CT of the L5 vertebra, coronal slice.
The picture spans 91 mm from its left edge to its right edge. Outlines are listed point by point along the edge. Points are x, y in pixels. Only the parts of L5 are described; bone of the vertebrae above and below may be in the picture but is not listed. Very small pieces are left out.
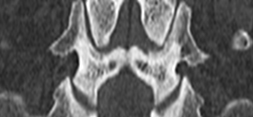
Left transverse process of L5: outline 241,30 248,32 252,44 248,49 235,50 231,42.
Position of the right superior articular process of L5: outline 77,0 83,0 89,20 86,23 86,28 91,44 67,44 65,41 60,41 68,24 70,7.
Left superior articular process of L5: outline 178,2 185,2 191,7 192,25 190,31 195,40 186,41 182,44 166,44 167,32 171,31 169,29 172,23 170,17 175,15.
Right lamina and pars region of L5: outline 58,39 68,44 105,44 93,48 99,54 128,46 128,74 117,74 96,91 97,87 84,83 83,77 74,77 79,64 74,52 57,57 49,50 49,45.
Left lamina and pars region of L5: outline 195,40 199,48 208,56 205,59 208,63 201,63 198,66 179,63 176,73 181,77 172,77 170,83 157,85 153,89 139,77 128,74 128,46 148,52 161,49 161,47 156,46 159,44 181,44.
Position of the right inferior articular process of L5: outline 74,77 84,77 85,83 92,83 97,86 98,96 95,105 91,105 73,85.
Position of the left inferior articular process of L5: outline 171,77 181,77 181,80 166,101 161,106 155,105 153,88 162,83 169,83.
Parts of L5 on this slice: the left transverse process, both superior articular processes, both laminae with the pars regions and both inferior articular processes.